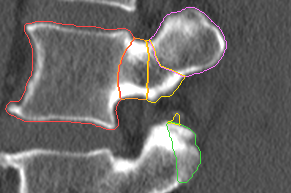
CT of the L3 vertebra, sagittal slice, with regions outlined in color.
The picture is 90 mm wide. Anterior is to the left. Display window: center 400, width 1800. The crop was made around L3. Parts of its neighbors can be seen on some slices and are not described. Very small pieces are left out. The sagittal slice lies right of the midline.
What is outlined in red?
The vertebral body of L3.
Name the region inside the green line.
The right inferior articular process of L3.
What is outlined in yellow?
The right lamina and pars region of L3.
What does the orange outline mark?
The right pedicle of L3.
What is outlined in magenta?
The right superior articular process of L3.